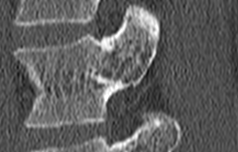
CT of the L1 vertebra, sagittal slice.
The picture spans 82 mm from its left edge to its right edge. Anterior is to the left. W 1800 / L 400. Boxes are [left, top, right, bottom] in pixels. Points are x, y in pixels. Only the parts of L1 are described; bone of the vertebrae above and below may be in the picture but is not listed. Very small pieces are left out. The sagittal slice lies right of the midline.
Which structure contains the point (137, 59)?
The right lamina and pars region of L1.
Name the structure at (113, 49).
The right pedicle of L1.
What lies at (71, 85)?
The vertebral body of L1.
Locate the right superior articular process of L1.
Box [116, 5, 161, 49].
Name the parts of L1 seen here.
The vertebral body, the right pedicle, the right superior articular process and the right lamina and pars region.